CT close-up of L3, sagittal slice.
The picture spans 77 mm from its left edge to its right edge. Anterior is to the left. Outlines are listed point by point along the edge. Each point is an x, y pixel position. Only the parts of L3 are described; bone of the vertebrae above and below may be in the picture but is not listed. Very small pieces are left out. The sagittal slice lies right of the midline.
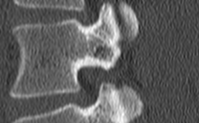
The vertebral body of L3 is at outline 58,19 83,23 77,46 81,91 11,100 19,59 11,26.
Right pedicle of L3: outline 87,24 95,24 98,37 98,63 97,66 80,68 76,57 76,45 81,26.
The right superior articular process of L3 is at outline 107,2 112,3 115,9 121,28 120,41 112,41 103,36 95,26 102,4.
Right lamina and pars region of L3: outline 95,26 104,36 113,41 120,41 121,57 111,70 97,66 98,38.
The slice cuts L3 through the vertebral body, the right pedicle, the right superior articular process and the right lamina and pars region.